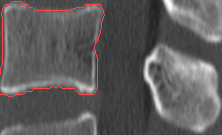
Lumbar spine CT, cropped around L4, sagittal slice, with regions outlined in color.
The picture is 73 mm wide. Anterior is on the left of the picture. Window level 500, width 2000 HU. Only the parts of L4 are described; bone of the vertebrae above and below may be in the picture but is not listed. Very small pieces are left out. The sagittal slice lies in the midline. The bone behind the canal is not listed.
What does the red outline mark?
The vertebral body of L4.